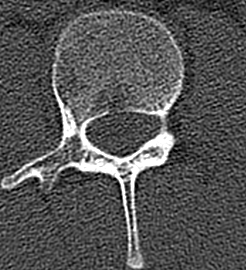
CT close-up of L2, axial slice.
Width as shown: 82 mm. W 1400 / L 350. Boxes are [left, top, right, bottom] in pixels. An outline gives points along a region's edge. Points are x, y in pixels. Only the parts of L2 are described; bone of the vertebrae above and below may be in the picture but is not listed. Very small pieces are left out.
Parts of L2 on this slice: the vertebral body, both pedicles, the right transverse process, both laminae with the pars regions and the spinous process. On this slice the right pedicle is about 9 mm wide.
Position of the vertebral body of L2: box [51, 7, 187, 119].
The right pedicle of L2 is at box [59, 111, 95, 145].
Left pedicle of L2: box [154, 113, 174, 139].
Right transverse process of L2: outline 43,154 45,158 37,177 25,180 15,189 3,190 1,188 0,181 3,177.
The right lamina and pars region of L2 is at box [36, 143, 127, 190].
Position of the left lamina and pars region of L2: box [123, 138, 177, 184].
Position of the spinous process of L2: box [119, 183, 145, 269].